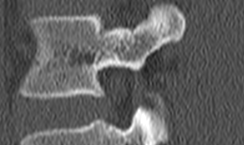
CT close-up of L4, sagittal slice.
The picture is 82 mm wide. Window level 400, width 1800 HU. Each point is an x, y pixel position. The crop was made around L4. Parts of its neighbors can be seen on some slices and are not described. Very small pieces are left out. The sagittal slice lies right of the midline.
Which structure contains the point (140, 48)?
The right lamina and pars region of L4.
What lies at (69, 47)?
The vertebral body of L4.
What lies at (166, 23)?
The right superior articular process of L4.
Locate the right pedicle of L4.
(115, 50).